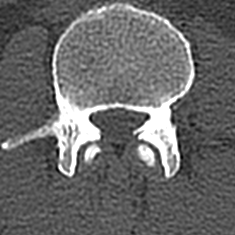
Lumbar spine CT, cropped around L4, transverse slice.
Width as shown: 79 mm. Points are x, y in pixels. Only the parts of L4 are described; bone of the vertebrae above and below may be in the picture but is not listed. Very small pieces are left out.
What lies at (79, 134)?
The right superior articular process of L4.
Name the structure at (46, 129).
The right transverse process of L4.
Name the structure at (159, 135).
The left superior articular process of L4.
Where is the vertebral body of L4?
(116, 56).
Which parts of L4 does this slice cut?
The vertebral body, both pedicles, the right transverse process, both superior articular processes and the right lamina and pars region.